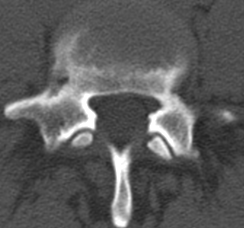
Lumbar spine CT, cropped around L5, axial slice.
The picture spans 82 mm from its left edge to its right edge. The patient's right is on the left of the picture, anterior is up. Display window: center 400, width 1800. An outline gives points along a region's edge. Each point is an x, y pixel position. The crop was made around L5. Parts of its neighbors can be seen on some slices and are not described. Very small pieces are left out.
Parts of L5 on this slice: the vertebral body, both pedicles, both transverse processes, both superior articular processes, both laminae with the pars regions and the spinous process.
The vertebral body of L5 is at outline (79, 25) (117, 56) (190, 49) (196, 67) (180, 88) (154, 97) (90, 96) (50, 76) (54, 36).
Right pedicle of L5: outline (50, 76) (93, 96) (88, 103) (89, 111) (44, 112) (40, 100) (34, 96) (47, 85).
Left pedicle of L5: outline (172, 91) (189, 103) (195, 112) (157, 111) (159, 102) (154, 95).
Right transverse process of L5: outline (32, 95) (40, 99) (44, 112) (38, 119) (11, 121) (3, 118) (4, 104).
Position of the left transverse process of L5: outline (222, 110) (230, 111) (235, 120) (232, 123) (221, 123) (216, 118) (216, 113).
Right superior articular process of L5: outline (89, 108) (93, 108) (93, 132) (77, 131) (56, 152) (47, 154) (42, 140) (49, 125) (67, 116) (87, 112).
Left superior articular process of L5: outline (155, 110) (180, 111) (182, 115) (176, 116) (179, 118) (188, 125) (192, 122) (200, 162) (176, 156) (163, 138) (156, 133) (149, 134) (148, 113).
Position of the right lamina and pars region of L5: outline (44, 112) (81, 112) (68, 116) (50, 125) (42, 140) (34, 120).
The left lamina and pars region of L5 is at outline (182, 112) (194, 112) (197, 115) (193, 131) (193, 125) (191, 122) (190, 122) (188, 125) (176, 115) (181, 115).
Position of the spinous process of L5: outline (115, 159) (130, 160) (132, 165) (130, 179) (135, 208) (129, 223) (124, 227) (115, 227) (110, 219) (110, 203) (115, 178) (112, 162).